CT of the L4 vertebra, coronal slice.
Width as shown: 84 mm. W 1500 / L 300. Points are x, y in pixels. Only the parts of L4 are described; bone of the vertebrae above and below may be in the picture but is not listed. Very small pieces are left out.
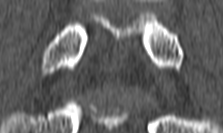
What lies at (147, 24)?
The vertebral body of L4.
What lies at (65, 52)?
The right pedicle of L4.
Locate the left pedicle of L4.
(166, 52).
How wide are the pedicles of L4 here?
Widths on this slice: right pedicle about 14 mm, left pedicle about 14 mm.